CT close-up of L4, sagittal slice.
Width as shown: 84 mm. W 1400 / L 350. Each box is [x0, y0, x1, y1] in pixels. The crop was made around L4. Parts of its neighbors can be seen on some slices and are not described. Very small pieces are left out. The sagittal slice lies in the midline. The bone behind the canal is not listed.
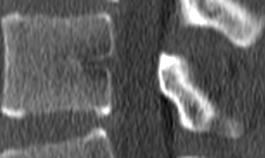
- Of L4, the slice shows the vertebral body.
- Body height: about 35 mm anterior, 31 mm central, 34 mm posterior.
Position of the vertebral body of L4: box [0, 11, 117, 119].